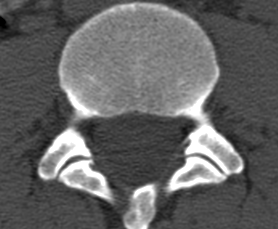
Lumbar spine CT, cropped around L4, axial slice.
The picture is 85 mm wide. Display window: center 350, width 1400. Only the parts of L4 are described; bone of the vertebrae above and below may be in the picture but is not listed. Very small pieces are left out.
- Parts of L4 on this slice: the vertebral body, both pedicles and both superior articular processes.